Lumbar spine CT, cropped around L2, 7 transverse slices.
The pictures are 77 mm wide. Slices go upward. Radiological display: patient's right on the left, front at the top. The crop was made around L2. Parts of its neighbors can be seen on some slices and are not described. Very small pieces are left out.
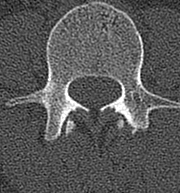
Image 1, axial, parts of L2: both inferior articular processes.
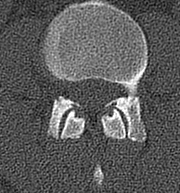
Image 2, axial, parts of L2: both laminae, both inferior articular processes and the spinous process.
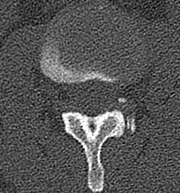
Image 3, axial, parts of L2: the vertebral body, both laminae and the spinous process.
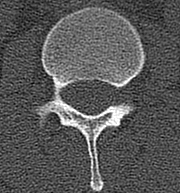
Image 4, axial, parts of L2: the vertebral body, the right pedicle, the right lamina and pars region, the left lamina and the spinous process.
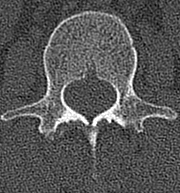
Image 5, axial, parts of L2: the vertebral body, both pedicles, both transverse processes, the right superior articular process, both laminae with the pars regions and the spinous process.
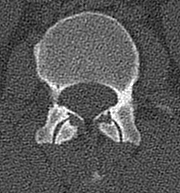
Image 6, axial, parts of L2: the vertebral body, both pedicles, the left transverse process, both superior articular processes and the left lamina and pars region.
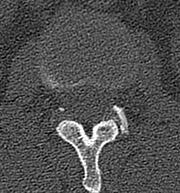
Image 7, axial, parts of L2: the left superior articular process.
Summary: On image 5 the right pedicle is about 8 mm wide and the left pedicle about 8 mm. On image 5 the pedicles lie about 22 mm apart. The bony canal measures about 16 mm from front to back in the midline. The vertebral body measures about 41 mm across at its waist and 29 mm from front to back.